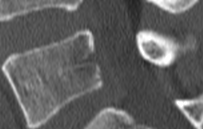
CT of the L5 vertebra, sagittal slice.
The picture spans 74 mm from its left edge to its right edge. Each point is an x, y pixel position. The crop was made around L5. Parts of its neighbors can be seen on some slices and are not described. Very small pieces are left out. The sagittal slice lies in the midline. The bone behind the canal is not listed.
- Of L5, the slice shows the vertebral body.
- Body height: about 29 mm anterior, 22 mm central, 23 mm posterior.
The vertebral body of L5 is at (43, 80).